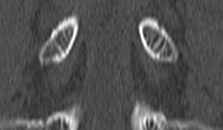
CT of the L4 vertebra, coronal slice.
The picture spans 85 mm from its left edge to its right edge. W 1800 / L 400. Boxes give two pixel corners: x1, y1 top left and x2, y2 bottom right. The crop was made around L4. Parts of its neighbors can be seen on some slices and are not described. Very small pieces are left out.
The right pedicle of L4 is at box x1=38 y1=16 x2=79 y2=66.
Position of the left pedicle of L4: box x1=138 y1=17 x2=178 y2=62.
Parts of L4 on this slice: both pedicles. Widths on this slice: right pedicle about 11 mm, left pedicle about 12 mm. On this slice the pedicles lie about 25 mm apart.